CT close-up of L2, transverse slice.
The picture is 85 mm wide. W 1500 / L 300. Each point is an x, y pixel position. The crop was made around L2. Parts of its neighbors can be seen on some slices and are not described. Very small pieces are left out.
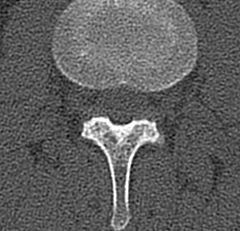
Of L2, the slice shows the vertebral body, both laminae and the spinous process.
Position of the vertebral body of L2: (148, 46).
The right lamina of L2 is at (100, 129).
Position of the left lamina of L2: (136, 133).
Spinous process of L2: (119, 160).